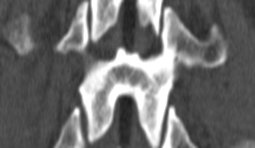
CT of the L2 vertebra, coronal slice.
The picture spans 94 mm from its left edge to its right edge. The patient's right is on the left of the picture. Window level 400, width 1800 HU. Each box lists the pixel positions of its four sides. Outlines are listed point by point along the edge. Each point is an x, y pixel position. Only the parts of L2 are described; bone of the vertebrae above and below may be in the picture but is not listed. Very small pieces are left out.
Parts of L2 on this slice: both transverse processes, both superior articular processes, both laminae with the pars regions and both inferior articular processes.
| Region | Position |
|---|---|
| right transverse process of L2 | box left=5, top=15, right=34, bottom=57 |
| left transverse process of L2 | box left=198, top=25, right=228, bottom=68 |
| right superior articular process of L2 | box left=68, top=0, right=90, bottom=46 |
| left superior articular process of L2 | box left=161, top=5, right=188, bottom=45 |
| right lamina and pars region of L2 | outline (67, 31) (77, 43) (88, 46) (89, 53) (97, 59) (111, 59) (115, 49) (119, 45) (124, 47) (124, 94) (117, 102) (115, 118) (108, 130) (98, 107) (82, 103) (79, 97) (78, 86) (84, 76) (83, 58) (75, 53) (58, 54) (53, 51) |
| left lamina and pars region of L2 | box left=123, top=30, right=202, bottom=131 |
| right inferior articular process of L2 | box left=82, top=103, right=108, bottom=144 |
| left inferior articular process of L2 | box left=144, top=105, right=170, bottom=147 |